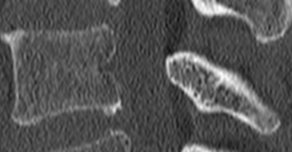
Lumbar spine CT, cropped around L4, sagittal slice.
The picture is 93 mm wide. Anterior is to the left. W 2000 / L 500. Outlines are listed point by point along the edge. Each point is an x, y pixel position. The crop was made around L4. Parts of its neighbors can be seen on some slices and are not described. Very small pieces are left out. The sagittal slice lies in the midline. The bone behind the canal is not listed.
Findings: Parts of L4 on this slice: the vertebral body. Body height: about 31 mm anterior, 27 mm central, 29 mm posterior. Midline anteroposterior diameter of the bony canal: about 16 mm.
Position of the vertebral body of L4: outline 97,24 117,32 114,66 126,108 115,116 67,113 15,126 11,55 0,33.